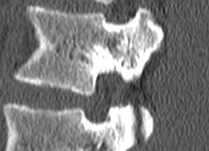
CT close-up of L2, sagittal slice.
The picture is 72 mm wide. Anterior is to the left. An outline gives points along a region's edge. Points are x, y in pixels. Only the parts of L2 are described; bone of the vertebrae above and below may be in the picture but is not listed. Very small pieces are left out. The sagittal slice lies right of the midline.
Position of the vertebral body of L2: outline (30, 4) (105, 14) (101, 73) (92, 96) (13, 78) (37, 46) (25, 12).
Position of the right pedicle of L2: outline (108, 22) (121, 25) (122, 28) (119, 39) (118, 69) (115, 72) (104, 73) (101, 71) (100, 51).
Right superior articular process of L2: outline (140, 7) (159, 20) (165, 33) (161, 47) (150, 58) (122, 47) (125, 25).
Position of the right lamina and pars region of L2: outline (124, 25) (122, 46) (127, 50) (149, 57) (144, 72) (137, 82) (126, 82) (117, 72) (119, 38).
Position of the right inferior articular process of L2: outline (142, 106) (151, 112) (153, 117) (153, 130) (147, 139) (143, 139) (141, 130) (139, 109).
- The slice cuts L2 through the vertebral body, the right pedicle, the right superior articular process, the right lamina and pars region and the right inferior articular process.